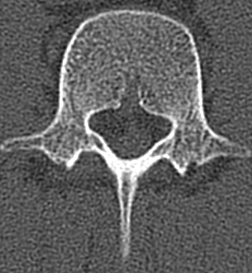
Lumbar spine CT, cropped around L4, axial slice.
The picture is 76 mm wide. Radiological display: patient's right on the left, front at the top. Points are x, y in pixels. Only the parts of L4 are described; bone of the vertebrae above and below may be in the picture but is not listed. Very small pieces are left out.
Of L4, the slice shows the vertebral body, both pedicles, both transverse processes, both laminae with the pars regions and the spinous process. On this slice the right pedicle is about 10 mm wide and the left pedicle about 11 mm. The interpedicular distance on this slice is about 24 mm.
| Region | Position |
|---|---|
| vertebral body of L4 | (135, 59) |
| right pedicle of L4 | (69, 119) |
| left pedicle of L4 | (191, 124) |
| right transverse process of L4 | (39, 141) |
| left transverse process of L4 | (215, 145) |
| right lamina and pars region of L4 | (64, 149) |
| left lamina and pars region of L4 | (181, 153) |
| spinous process of L4 | (126, 196) |